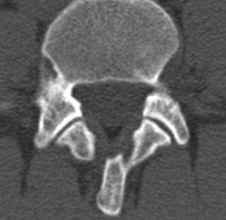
CT close-up of L4, transverse slice.
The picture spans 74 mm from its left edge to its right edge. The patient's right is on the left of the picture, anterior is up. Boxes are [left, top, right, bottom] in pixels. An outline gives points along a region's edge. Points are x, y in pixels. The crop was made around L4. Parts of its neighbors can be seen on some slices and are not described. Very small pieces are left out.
The slice cuts L4 through both laminae, both inferior articular processes and the spinous process.
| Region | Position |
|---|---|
| right lamina of L4 | box [71, 128, 95, 161] |
| left lamina of L4 | outline 139,127 154,151 153,155 133,166 113,166 113,157 119,154 128,157 131,154 132,135 |
| right inferior articular process of L4 | box [56, 121, 87, 150] |
| left inferior articular process of L4 | box [139, 119, 172, 151] |
| spinous process of L4 | box [97, 165, 132, 217] |